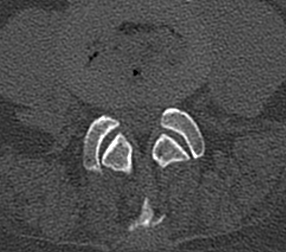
CT close-up of L3, axial slice.
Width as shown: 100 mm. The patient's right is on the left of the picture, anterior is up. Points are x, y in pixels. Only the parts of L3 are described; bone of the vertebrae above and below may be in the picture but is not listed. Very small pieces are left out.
Position of the right lamina of L3: (125, 163).
Position of the left lamina of L3: (158, 154).
The right inferior articular process of L3 is at (112, 153).
The left inferior articular process of L3 is at (176, 152).
Position of the spinous process of L3: (147, 219).
The slice cuts L3 through both laminae, both inferior articular processes and the spinous process.